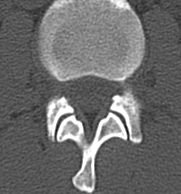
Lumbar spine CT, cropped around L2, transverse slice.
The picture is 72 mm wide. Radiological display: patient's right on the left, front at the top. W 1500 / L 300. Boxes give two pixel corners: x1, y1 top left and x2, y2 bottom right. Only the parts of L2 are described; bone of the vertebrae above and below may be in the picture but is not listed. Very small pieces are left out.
Parts of L2 on this slice: both laminae, both inferior articular processes and the spinous process.
Position of the right lamina of L2: box x1=67 y1=120 x2=89 y2=150.
Position of the left lamina of L2: box x1=88 y1=118 x2=111 y2=151.
Position of the right inferior articular process of L2: box x1=56 y1=114 x2=78 y2=143.
Position of the left inferior articular process of L2: box x1=104 y1=111 x2=128 y2=141.
The spinous process of L2 is at box x1=72 y1=149 x2=98 y2=193.